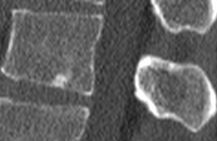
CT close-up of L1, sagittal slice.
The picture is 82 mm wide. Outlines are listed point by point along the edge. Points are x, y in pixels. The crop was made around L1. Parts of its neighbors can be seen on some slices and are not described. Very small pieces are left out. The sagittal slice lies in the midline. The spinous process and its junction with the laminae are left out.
The slice cuts L1 through the vertebral body. Midline anteroposterior diameter of the bony canal: about 15 mm.
Position of the vertebral body of L1: outline 19,8 104,14 91,96 15,81 1,72 11,13.